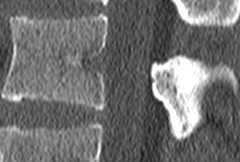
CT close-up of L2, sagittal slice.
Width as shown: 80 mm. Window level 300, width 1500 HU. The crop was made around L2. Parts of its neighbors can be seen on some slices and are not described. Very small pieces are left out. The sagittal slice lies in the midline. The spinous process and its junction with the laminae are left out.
- Of L2, the slice shows the vertebral body.